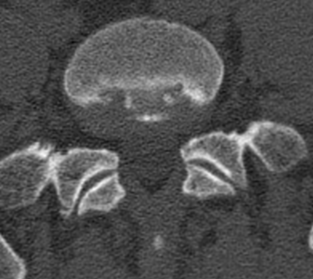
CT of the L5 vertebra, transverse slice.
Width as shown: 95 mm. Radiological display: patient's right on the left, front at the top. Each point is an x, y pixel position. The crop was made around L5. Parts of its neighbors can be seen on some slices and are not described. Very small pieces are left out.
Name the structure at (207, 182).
The left inferior articular process of L5.
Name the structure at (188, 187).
The left lamina of L5.
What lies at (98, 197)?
The right inferior articular process of L5.
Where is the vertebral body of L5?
(151, 62).
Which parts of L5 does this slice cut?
The vertebral body, both laminae and both inferior articular processes.